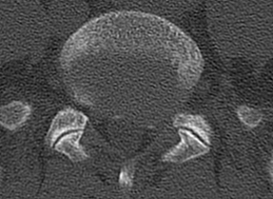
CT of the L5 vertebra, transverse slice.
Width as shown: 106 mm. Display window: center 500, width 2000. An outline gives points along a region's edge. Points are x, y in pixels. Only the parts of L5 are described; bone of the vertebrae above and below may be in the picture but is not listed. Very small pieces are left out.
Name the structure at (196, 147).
The left inferior articular process of L5.
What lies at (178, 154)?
The left lamina of L5.
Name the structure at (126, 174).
The spinous process of L5.
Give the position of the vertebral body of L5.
Outline 110,11 157,14 184,32 205,58 195,84 184,84 171,68 135,70 103,53 81,55 64,66 66,39.
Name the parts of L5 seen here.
The vertebral body, both laminae, both inferior articular processes and the spinous process.